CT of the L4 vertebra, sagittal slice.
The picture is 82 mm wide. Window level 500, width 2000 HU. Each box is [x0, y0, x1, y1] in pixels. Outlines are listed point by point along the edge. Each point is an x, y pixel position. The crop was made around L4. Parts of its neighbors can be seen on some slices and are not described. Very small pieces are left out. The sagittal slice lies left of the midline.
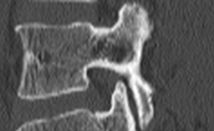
Of L4, the slice shows the vertebral body, the left pedicle, the left superior articular process, the left lamina and pars region and the left inferior articular process.
{"vertebral body of L4": "box [13, 20, 95, 101]", "left pedicle of L4": "box [88, 25, 115, 70]", "left superior articular process of L4": "box [113, 2, 154, 49]", "left lamina and pars region of L4": "outline 114,33 124,44 143,49 142,75 155,88 155,96 145,88 133,83 127,83 125,79 114,73", "left inferior articular process of L4": "box [127, 83, 155, 130]"}